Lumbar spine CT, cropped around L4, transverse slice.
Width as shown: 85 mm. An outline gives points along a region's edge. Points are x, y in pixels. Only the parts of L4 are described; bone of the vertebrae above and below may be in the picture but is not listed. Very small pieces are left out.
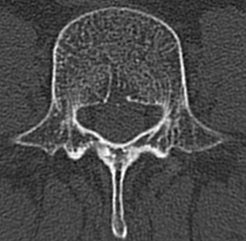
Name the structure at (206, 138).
The left transverse process of L4.
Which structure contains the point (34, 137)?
The right transverse process of L4.
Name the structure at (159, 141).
The left lamina and pars region of L4.
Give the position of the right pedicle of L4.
Outline 52,99 76,110 84,128 46,131 40,121 46,114.
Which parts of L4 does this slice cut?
The vertebral body, both pedicles, both transverse processes, both laminae with the pars regions and the spinous process.
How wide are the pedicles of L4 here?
On this slice the right pedicle is about 11 mm wide and the left pedicle about 11 mm.